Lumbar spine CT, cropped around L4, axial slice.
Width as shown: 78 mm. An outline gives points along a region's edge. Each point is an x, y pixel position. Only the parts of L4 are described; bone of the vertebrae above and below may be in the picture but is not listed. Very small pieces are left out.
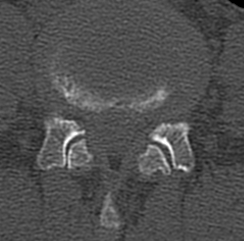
Position of the right lamina of L4: outline (90, 152) (95, 155) (96, 165) (93, 169) (85, 171) (80, 167) (87, 160).
Left lamina of L4: outline (138, 150) (144, 151) (151, 167) (157, 172) (155, 176) (145, 178) (137, 171) (132, 155).
The right inferior articular process of L4 is at outline (83, 139) (90, 151) (89, 158) (82, 166) (68, 170) (66, 163) (69, 148).
Left inferior articular process of L4: outline (147, 144) (155, 144) (163, 150) (171, 164) (170, 175) (163, 175) (151, 168) (144, 154).
Position of the spinous process of L4: outline (109, 191) (113, 192) (114, 203) (122, 223) (118, 230) (107, 234) (102, 231) (99, 215) (105, 195).
The slice cuts L4 through both laminae, both inferior articular processes and the spinous process.